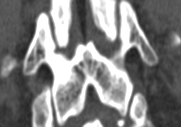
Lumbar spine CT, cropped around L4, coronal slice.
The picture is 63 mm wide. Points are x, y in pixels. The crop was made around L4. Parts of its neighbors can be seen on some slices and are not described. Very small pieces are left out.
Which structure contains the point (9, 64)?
The right transverse process of L4.
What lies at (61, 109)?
The right inferior articular process of L4.
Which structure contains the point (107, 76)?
The left lamina and pars region of L4.
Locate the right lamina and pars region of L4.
(70, 75).